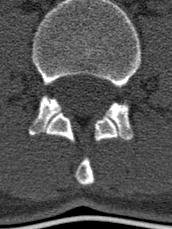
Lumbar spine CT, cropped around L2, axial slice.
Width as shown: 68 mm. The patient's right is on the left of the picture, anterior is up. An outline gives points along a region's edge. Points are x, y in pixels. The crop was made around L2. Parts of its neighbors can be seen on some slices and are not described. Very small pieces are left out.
The slice cuts L2 through both laminae and both inferior articular processes.
Position of the right lamina of L2: outline 62,114 72,120 75,137 73,142 61,137 50,136.
The left lamina of L2 is at outline 100,119 104,120 114,139 107,139 101,142 95,141 94,123.
The right inferior articular process of L2 is at outline 60,112 62,115 54,131 50,135 41,133 45,123.
The left inferior articular process of L2 is at outline 104,116 107,116 117,125 120,134 119,138 114,139 109,129 105,125 103,120.